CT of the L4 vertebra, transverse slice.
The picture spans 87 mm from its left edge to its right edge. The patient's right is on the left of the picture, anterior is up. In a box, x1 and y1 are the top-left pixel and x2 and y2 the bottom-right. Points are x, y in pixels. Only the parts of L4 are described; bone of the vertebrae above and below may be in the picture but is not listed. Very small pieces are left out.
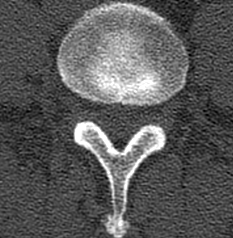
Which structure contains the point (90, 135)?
The right lamina of L4.
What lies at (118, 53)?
The vertebral body of L4.
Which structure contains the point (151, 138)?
The left lamina of L4.
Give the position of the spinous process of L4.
Box x1=101 y1=164 x2=140 y2=237.
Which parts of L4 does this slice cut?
The vertebral body, both laminae and the spinous process.